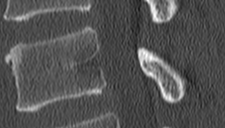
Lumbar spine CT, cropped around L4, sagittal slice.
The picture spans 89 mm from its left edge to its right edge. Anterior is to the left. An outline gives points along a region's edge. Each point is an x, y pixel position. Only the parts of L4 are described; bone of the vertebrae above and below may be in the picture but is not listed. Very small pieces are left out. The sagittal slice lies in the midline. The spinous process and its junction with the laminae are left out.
- Of L4, the slice shows the vertebral body.
- The body is about 28 mm high at the front, 25 mm centrally and 28 mm at the back.
- The bony canal measures about 15 mm from front to back in the midline.
Position of the vertebral body of L4: outline 85,26 101,34 97,59 108,84 104,95 64,99 39,113 14,111 16,86 3,54 16,42 46,40.